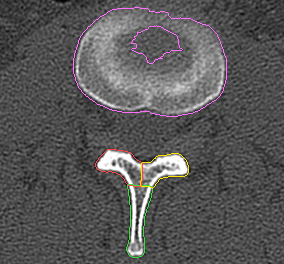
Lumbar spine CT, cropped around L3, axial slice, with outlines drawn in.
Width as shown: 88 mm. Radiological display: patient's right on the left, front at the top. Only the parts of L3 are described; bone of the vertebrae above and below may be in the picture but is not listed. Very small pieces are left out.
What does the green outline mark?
The spinous process of L3.
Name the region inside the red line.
The right lamina of L3.
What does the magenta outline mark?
The vertebral body of L3.
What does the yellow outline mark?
The left lamina of L3.